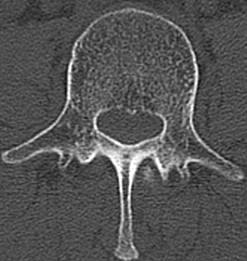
Lumbar spine CT, cropped around L4, axial slice.
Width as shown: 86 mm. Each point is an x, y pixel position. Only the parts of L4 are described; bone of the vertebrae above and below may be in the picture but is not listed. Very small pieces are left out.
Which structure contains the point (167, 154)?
The left lamina and pars region of L4.
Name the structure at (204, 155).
The left transverse process of L4.
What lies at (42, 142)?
The right transverse process of L4.
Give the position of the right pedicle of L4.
(71, 118).
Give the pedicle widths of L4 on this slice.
On this slice the right pedicle is about 13 mm wide and the left pedicle about 11 mm.